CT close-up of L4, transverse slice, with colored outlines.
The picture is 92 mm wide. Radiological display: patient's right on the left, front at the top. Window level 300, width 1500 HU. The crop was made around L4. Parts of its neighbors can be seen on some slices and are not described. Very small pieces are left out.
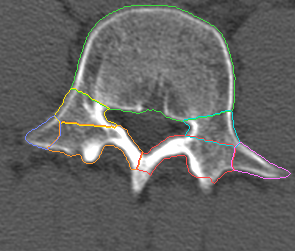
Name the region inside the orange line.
The right lamina and pars region of L4.
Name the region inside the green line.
The vertebral body of L4.
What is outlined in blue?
The right transverse process of L4.
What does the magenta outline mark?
The left transverse process of L4.
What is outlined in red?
The left lamina and pars region of L4.
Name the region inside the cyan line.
The left pedicle of L4.
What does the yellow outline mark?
The right pedicle of L4.